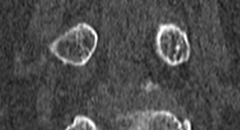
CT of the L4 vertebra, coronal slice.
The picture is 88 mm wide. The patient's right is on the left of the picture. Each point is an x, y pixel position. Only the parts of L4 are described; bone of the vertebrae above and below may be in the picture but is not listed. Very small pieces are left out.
Parts of L4 on this slice: the vertebral body, both pedicles and the right transverse process. On this slice the right pedicle is about 14 mm wide and the left pedicle about 12 mm. On this slice the pedicles lie about 23 mm apart.
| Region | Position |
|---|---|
| vertebral body of L4 | (149, 86) |
| right pedicle of L4 | (78, 46) |
| left pedicle of L4 | (174, 46) |
| right transverse process of L4 | (54, 44) |